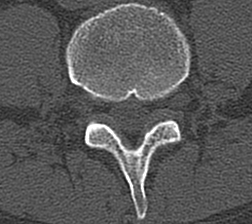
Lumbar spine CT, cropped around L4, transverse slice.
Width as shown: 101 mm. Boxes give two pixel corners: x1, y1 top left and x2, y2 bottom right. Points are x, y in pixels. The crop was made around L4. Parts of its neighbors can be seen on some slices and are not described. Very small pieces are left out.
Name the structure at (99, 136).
The right lamina of L4.
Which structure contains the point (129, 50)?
The vertebral body of L4.
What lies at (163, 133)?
The left lamina of L4.
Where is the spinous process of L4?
Box x1=120 y1=161 x2=150 y2=221.